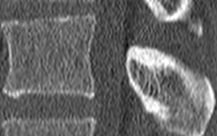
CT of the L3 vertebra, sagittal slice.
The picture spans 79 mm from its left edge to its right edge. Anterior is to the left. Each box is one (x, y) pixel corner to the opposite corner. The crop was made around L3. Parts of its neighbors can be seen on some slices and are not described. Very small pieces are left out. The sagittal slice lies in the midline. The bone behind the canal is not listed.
Findings: The slice cuts L3 through the vertebral body. Body height: about 29 mm anterior, 26 mm central, 30 mm posterior.
Position of the vertebral body of L3: box (0, 13) to (97, 99).